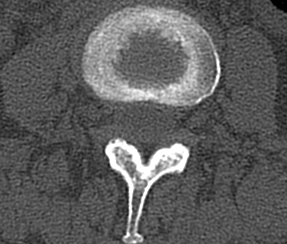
CT close-up of L3, axial slice.
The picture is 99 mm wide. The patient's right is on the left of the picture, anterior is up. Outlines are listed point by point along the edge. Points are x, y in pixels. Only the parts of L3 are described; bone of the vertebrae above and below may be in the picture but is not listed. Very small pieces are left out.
Findings: Parts of L3 on this slice: the vertebral body, both laminae and the spinous process.
Vertebral body of L3: outline 138,5 177,9 207,29 224,67 211,97 190,108 120,104 97,98 85,85 78,66 87,36 108,14, leaving out outline 137,38 154,38 178,54 180,67 177,72 164,79 136,78 122,72 119,63 123,54.
Right lamina of L3: outline 114,138 125,139 142,154 140,180 124,181 110,169 104,148.
Left lamina of L3: outline 173,142 181,142 191,150 183,173 166,175 155,183 141,181 142,158 146,162 157,149.
Position of the spinous process of L3: outline 128,179 154,183 146,200 140,223 139,231 144,237 141,243 125,243 122,241 127,220 127,186 125,181.